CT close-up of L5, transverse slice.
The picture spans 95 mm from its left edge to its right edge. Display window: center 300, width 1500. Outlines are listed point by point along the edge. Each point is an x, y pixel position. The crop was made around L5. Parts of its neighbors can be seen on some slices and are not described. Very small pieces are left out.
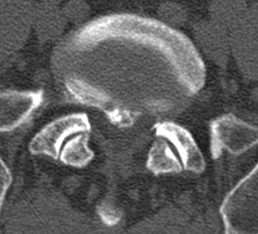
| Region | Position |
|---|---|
| vertebral body of L5 | outline (111, 11) (151, 14) (187, 34) (207, 64) (203, 92) (178, 92) (168, 68) (147, 48) (108, 42) (87, 53) (72, 48) (68, 36) (80, 23) |
| right lamina of L5 | outline (88, 147) (95, 152) (95, 159) (85, 169) (77, 170) (70, 166) |
| left lamina of L5 | outline (149, 148) (153, 149) (170, 174) (154, 177) (146, 168) (145, 160) |
| right inferior articular process of L5 | outline (75, 134) (90, 134) (91, 142) (82, 155) (70, 166) (64, 166) (59, 161) (61, 149) (63, 144) |
| left inferior articular process of L5 | outline (156, 138) (165, 139) (173, 148) (183, 165) (181, 172) (170, 174) (150, 148) |
Of L5, the slice shows the vertebral body, both laminae and both inferior articular processes.